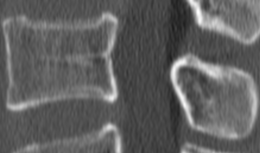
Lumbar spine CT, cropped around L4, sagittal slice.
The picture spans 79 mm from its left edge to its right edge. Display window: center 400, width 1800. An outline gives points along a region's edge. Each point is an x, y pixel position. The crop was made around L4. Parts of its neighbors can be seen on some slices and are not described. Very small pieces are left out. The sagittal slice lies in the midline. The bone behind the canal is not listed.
Findings: Parts of L4 on this slice: the vertebral body. Body height: about 30 mm anterior, 24 mm central, 28 mm posterior.
Vertebral body of L4: outline (104, 11) (121, 21) (113, 55) (119, 100) (86, 98) (9, 113) (4, 106) (1, 19) (23, 14) (38, 21) (77, 21) (94, 19).